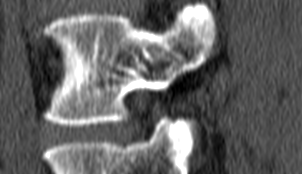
Lumbar spine CT, cropped around L4, sagittal slice.
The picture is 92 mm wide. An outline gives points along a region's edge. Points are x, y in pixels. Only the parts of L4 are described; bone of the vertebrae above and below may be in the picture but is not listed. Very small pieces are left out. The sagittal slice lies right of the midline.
Findings: The slice cuts L4 through the vertebral body, the right pedicle, the right superior articular process and the right lamina and pars region.
Position of the vertebral body of L4: outline (54, 15) (128, 15) (142, 27) (138, 78) (124, 102) (131, 120) (99, 127) (40, 120) (64, 65) (58, 46) (37, 34).
Right pedicle of L4: outline (142, 28) (162, 31) (158, 47) (159, 67) (155, 75) (155, 92) (130, 91) (138, 77).
Right superior articular process of L4: outline (190, 0) (205, 2) (217, 22) (217, 46) (204, 66) (195, 55) (185, 54) (180, 36) (171, 25) (176, 3).
Right lamina and pars region of L4: outline (172, 25) (180, 35) (185, 53) (196, 55) (202, 60) (203, 67) (189, 75) (181, 75) (167, 94) (156, 94) (159, 40) (162, 31).